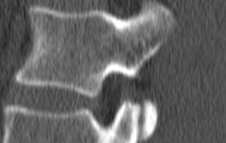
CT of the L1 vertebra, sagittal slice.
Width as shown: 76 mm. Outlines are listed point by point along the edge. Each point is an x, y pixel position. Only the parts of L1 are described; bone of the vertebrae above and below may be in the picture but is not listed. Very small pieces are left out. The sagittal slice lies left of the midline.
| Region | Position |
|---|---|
| vertebral body of L1 | outline 37,5 55,11 106,11 112,15 104,50 105,79 98,97 58,88 27,88 15,82 15,72 32,50 28,10 |
| left pedicle of L1 | outline 112,17 126,20 123,73 105,77 104,49 |
| left superior articular process of L1 | outline 149,0 169,8 176,20 172,36 156,51 139,34 134,17 |
| left lamina and pars region of L1 | outline 134,17 139,33 156,52 136,77 129,77 123,73 125,26 126,20 |
| left inferior articular process of L1 | outline 146,99 157,103 160,122 153,135 143,141 141,107 |
Parts of L1 on this slice: the vertebral body, the left pedicle, the left superior articular process, the left lamina and pars region and the left inferior articular process.